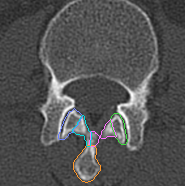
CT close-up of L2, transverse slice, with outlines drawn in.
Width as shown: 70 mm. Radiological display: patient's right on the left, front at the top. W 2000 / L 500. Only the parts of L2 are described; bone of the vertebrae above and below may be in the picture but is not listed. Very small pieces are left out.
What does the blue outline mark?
The right inferior articular process of L2.
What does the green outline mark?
The left inferior articular process of L2.
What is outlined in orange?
The spinous process of L2.
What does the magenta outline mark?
The left lamina of L2.
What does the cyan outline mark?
The right lamina of L2.